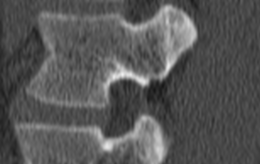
CT close-up of L2, sagittal slice.
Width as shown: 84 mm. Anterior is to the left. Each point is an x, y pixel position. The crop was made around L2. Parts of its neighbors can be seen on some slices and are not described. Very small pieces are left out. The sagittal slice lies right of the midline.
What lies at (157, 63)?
The right lamina and pars region of L2.
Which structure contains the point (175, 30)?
The right superior articular process of L2.
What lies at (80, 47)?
The vertebral body of L2.
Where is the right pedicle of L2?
(129, 60).